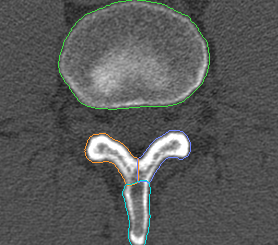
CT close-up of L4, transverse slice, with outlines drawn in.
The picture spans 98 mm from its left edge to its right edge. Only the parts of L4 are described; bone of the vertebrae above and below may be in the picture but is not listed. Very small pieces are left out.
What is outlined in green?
The vertebral body of L4.
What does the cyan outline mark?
The spinous process of L4.
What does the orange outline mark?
The right lamina of L4.
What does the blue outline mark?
The left lamina of L4.